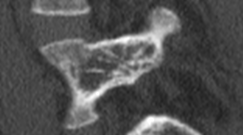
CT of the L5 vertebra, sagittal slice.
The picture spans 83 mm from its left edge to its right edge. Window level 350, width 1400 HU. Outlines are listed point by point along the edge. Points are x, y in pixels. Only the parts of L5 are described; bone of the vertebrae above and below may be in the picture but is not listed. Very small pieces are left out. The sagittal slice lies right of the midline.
Findings: Parts of L5 on this slice: the vertebral body, the right pedicle, the right superior articular process and the right lamina and pars region.
Position of the vertebral body of L5: outline 67,38 104,39 99,64 103,95 94,107 100,115 97,122 80,128 67,128 61,121 72,105 72,89 62,72 38,53 50,42.
Right pedicle of L5: outline 115,37 121,37 121,84 120,87 102,94 103,85 99,76 100,51 104,39.
Right superior articular process of L5: outline 154,6 173,9 178,14 177,17 182,20 182,30 158,43 133,43 121,38 126,34 142,33 150,20 147,12.
The right lamina and pars region of L5 is at outline 121,38 134,43 160,42 164,51 161,68 147,72 134,84 120,87.